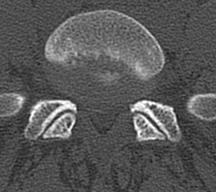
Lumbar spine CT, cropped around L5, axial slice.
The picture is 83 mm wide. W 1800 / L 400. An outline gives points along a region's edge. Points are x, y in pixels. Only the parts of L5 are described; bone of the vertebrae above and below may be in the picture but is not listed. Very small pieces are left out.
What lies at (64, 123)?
The right inferior articular process of L5.
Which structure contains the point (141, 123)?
The left inferior articular process of L5.
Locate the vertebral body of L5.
Outline (95, 9) (118, 10) (143, 24) (165, 52) (164, 71) (144, 82) (125, 63) (110, 59) (68, 68) (49, 65) (43, 59) (49, 34) (67, 17).